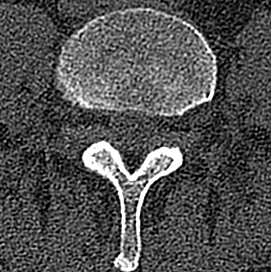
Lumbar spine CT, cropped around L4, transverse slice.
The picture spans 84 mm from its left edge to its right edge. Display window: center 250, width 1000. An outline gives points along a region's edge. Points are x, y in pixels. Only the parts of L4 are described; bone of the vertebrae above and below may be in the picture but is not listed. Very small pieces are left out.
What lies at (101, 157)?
The right lamina of L4.
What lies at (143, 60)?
The vertebral body of L4.
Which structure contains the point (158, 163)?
The left lamina of L4.
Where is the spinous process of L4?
Outline (123, 192) (146, 193) (141, 213) (142, 253) (139, 267) (133, 271) (114, 268) (120, 239) (118, 193).